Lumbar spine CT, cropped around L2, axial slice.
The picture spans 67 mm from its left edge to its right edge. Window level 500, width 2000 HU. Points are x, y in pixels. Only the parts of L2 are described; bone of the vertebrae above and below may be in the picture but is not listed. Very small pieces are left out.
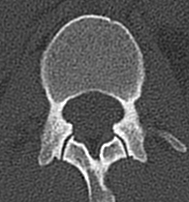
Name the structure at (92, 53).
The vertebral body of L2.
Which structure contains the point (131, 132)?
The left superior articular process of L2.
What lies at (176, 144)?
The left transverse process of L2.
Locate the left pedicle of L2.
(130, 110).
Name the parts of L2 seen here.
The vertebral body, both pedicles, the left transverse process and both superior articular processes.